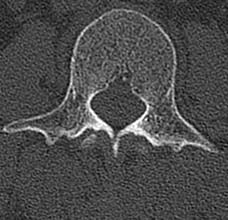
CT close-up of L3, three planes.
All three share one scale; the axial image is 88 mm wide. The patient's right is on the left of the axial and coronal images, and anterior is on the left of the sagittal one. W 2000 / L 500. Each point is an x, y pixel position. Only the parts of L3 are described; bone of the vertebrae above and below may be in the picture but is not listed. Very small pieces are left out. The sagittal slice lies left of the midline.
Image 1, axial, parts of L3: vertebral body of L3 at (124, 48); right pedicle of L3 at (75, 99); left pedicle of L3 at (166, 106); right transverse process of L3 at (37, 123); left transverse process of L3 at (192, 137); right lamina and pars region of L3 at (63, 123); left lamina and pars region of L3 at (168, 132).
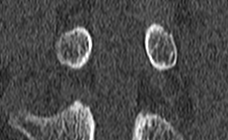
Image 2, coronal, parts of L3: right pedicle of L3 at (75, 46); left pedicle of L3 at (160, 47).
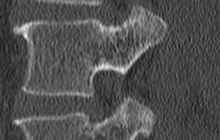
Image 3, sagittal, parts of L3: vertebral body of L3 at (61, 54); left pedicle of L3 at (106, 55); left superior articular process of L3 at (149, 29); left lamina and pars region of L3 at (129, 50).
Summary: Widths on image 1: right pedicle about 10 mm, left pedicle about 12 mm. The interpedicular distance on image 1 is about 20 mm. Midline anteroposterior diameter of the bony canal: about 14 mm.